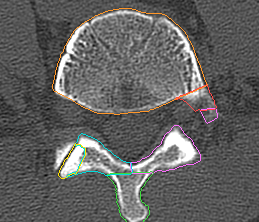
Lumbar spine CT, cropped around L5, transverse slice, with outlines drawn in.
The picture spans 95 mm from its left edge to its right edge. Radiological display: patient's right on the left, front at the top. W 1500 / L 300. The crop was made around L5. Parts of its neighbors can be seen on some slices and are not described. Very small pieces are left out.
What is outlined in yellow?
The right inferior articular process of L5.
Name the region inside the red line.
The left pedicle of L5.
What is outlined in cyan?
The right lamina of L5.
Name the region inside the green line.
The spinous process of L5.
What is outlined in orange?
The vertebral body of L5.